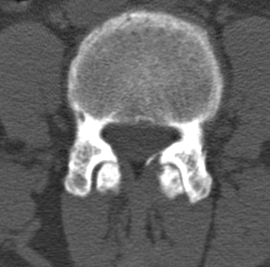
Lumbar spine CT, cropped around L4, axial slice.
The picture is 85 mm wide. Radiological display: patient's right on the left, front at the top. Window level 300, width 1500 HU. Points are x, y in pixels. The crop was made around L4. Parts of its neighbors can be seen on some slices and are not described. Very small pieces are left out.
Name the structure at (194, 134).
The left pedicle of L4.
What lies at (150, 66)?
The vertebral body of L4.
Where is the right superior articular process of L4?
(86, 157).